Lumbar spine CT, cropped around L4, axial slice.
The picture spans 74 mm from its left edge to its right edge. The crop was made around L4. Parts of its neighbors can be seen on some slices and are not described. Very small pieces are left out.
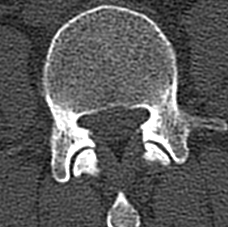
Parts of L4 on this slice: the vertebral body, both pedicles, both transverse processes, both superior articular processes and both laminae with the pars regions. Widths on this slice: right pedicle about 8 mm, left pedicle about 10 mm. On this slice the pedicles lie about 22 mm apart.